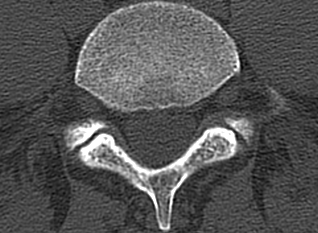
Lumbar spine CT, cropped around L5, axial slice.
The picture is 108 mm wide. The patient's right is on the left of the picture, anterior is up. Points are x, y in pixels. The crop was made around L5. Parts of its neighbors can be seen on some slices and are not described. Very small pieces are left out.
- The slice cuts L5 through the vertebral body, the left transverse process, the right lamina, the left lamina and pars region, both inferior articular processes and the spinous process.
The vertebral body of L5 is at (153, 55).
Position of the left transverse process of L5: (275, 101).
Position of the right lamina of L5: (110, 156).
The left lamina and pars region of L5 is at (211, 147).
The right inferior articular process of L5 is at (95, 143).
Position of the left inferior articular process of L5: (229, 134).
Spinous process of L5: (162, 197).